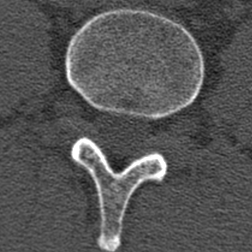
Lumbar spine CT, cropped around L4, axial slice.
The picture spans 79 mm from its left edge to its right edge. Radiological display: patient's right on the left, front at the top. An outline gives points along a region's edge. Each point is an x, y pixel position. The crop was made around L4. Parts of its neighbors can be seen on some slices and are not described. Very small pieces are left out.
- Of L4, the slice shows the vertebral body, both laminae and the spinous process.
The vertebral body of L4 is at outline 114,7 158,11 195,35 205,83 191,108 163,120 130,118 98,112 67,86 67,41 85,20.
Right lamina of L4: outline 80,136 89,136 102,148 111,166 119,172 117,186 95,186 90,177 71,160 72,142.
Position of the left lamina of L4: outline 151,151 165,155 168,161 166,178 162,182 149,180 137,189 117,186 118,173 130,161.
Spinous process of L4: outline 119,185 136,190 125,215 120,248 116,251 104,251 97,245 96,186 105,188.